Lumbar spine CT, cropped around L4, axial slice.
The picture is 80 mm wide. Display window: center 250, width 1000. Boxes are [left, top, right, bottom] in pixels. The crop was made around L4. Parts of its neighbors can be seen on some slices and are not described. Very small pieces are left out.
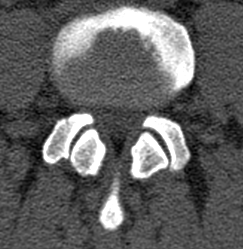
The slice cuts L4 through the vertebral body, both laminae, both inferior articular processes and the spinous process.
Position of the vertebral body of L4: box [51, 5, 196, 94].
Position of the right lamina of L4: box [77, 134, 106, 177].
The left lamina of L4 is at box [130, 136, 156, 180].
Position of the right inferior articular process of L4: box [70, 128, 98, 171].
The left inferior articular process of L4 is at box [140, 132, 169, 173].
The spinous process of L4 is at box [99, 183, 126, 230].